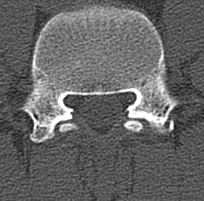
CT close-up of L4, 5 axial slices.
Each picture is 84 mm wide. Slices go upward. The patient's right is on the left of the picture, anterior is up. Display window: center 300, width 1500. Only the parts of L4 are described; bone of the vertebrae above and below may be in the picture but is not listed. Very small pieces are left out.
Image 1, axial, parts of L4: both inferior articular processes.
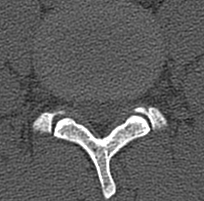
Image 2, axial, parts of L4: both laminae, both inferior articular processes and the spinous process.
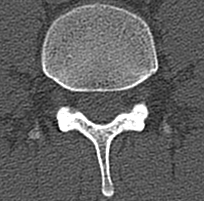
Image 3, axial, parts of L4: the vertebral body, both laminae and the spinous process.
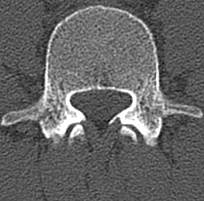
Image 4, axial, parts of L4: the vertebral body, both pedicles, both transverse processes, both superior articular processes and both laminae with the pars regions.
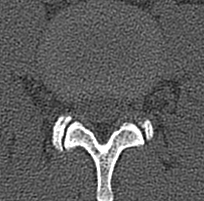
Image 5, axial, parts of L4: both superior articular processes.
Summary: Widths on image 4: right pedicle about 12 mm, left pedicle about 13 mm. The interpedicular distance on image 4 is about 25 mm. Midline anteroposterior diameter of the bony canal: about 13 mm. The body is about 49 mm wide and 35 mm deep at mid-height.